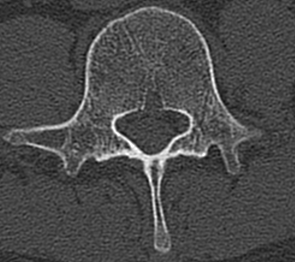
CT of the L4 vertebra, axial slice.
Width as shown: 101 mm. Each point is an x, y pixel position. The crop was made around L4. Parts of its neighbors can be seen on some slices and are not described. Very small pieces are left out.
Of L4, the slice shows the vertebral body, both pedicles, both transverse processes, both laminae with the pars regions and the spinous process. Widths on this slice: right pedicle about 14 mm, left pedicle about 14 mm. The interpedicular distance on this slice is about 24 mm.
Position of the vertebral body of L4: (151, 58).
Position of the right pedicle of L4: (89, 119).
The left pedicle of L4 is at (213, 115).
Right transverse process of L4: (48, 137).
The left transverse process of L4 is at (244, 132).
Position of the right lamina and pars region of L4: (78, 148).
Position of the left lamina and pars region of L4: (196, 144).
The spinous process of L4 is at (162, 240).